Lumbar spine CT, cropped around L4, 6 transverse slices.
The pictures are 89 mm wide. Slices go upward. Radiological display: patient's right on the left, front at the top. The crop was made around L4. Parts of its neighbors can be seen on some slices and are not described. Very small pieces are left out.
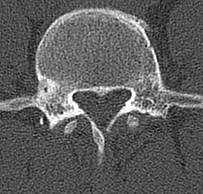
Image 1, axial, parts of L4: both inferior articular processes.
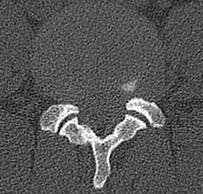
Image 2, axial, parts of L4: both laminae, both inferior articular processes and the spinous process.
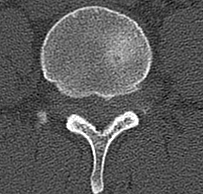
Image 3, axial, parts of L4: the vertebral body, both laminae and the spinous process.
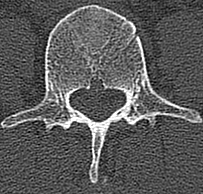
Image 4, axial, parts of L4: the vertebral body, both pedicles, both transverse processes, both laminae with the pars regions and the spinous process.
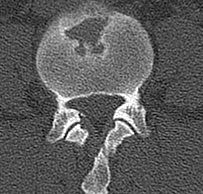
Image 5, axial, parts of L4: the vertebral body, both pedicles, both superior articular processes and the left lamina and pars region.
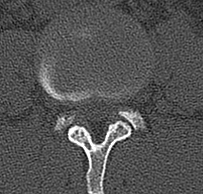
Image 6, axial, parts of L4: both superior articular processes.
Widths on image 4: right pedicle about 11 mm, left pedicle about 12 mm. The interpedicular distance on image 4 is about 25 mm. The bony canal measures about 13 mm from front to back in the midline. The vertebral body measures about 48 mm across at its waist and 38 mm from front to back.